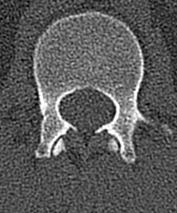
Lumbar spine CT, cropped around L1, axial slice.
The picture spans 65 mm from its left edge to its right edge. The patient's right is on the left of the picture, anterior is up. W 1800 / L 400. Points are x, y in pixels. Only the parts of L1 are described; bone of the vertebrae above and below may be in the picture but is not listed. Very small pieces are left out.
- The slice cuts L1 through the vertebral body, both pedicles, both superior articular processes and both laminae with the pars regions.
Position of the vertebral body of L1: (95, 50).
Right pedicle of L1: (46, 106).
Left pedicle of L1: (120, 107).
The right superior articular process of L1 is at (57, 127).
The left superior articular process of L1 is at (119, 130).
The right lamina and pars region of L1 is at (46, 117).
The left lamina and pars region of L1 is at (131, 121).